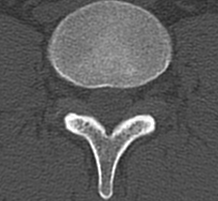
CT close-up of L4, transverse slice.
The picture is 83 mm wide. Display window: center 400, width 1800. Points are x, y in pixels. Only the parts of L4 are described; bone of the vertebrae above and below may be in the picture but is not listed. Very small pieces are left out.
Of L4, the slice shows the vertebral body, both laminae and the spinous process.
{"vertebral body of L4": "(114, 44)", "right lamina of L4": "(89, 128)", "left lamina of L4": "(126, 132)", "spinous process of L4": "(106, 158)"}